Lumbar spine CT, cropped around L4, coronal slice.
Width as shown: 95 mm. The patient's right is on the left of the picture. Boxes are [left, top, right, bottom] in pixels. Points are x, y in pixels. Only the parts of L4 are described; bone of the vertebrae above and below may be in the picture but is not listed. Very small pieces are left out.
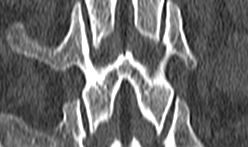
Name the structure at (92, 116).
The right inferior articular process of L4.
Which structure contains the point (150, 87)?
The left lamina and pars region of L4.
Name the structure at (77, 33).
The right superior articular process of L4.
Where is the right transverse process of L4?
Box [6, 23, 56, 65].